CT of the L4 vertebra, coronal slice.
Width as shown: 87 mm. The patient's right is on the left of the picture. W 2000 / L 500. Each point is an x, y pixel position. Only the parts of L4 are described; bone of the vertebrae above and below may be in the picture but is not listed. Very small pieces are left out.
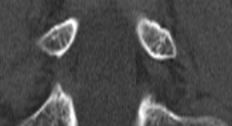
The vertebral body of L4 is at (139, 18).
Position of the right pedicle of L4: (60, 37).
Left pedicle of L4: (158, 42).
Findings: Of L4, the slice shows the vertebral body and both pedicles. The interpedicular distance on this slice is about 24 mm.